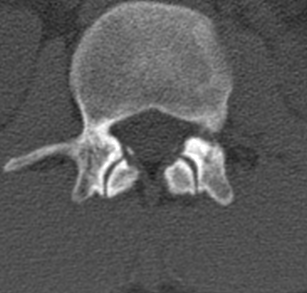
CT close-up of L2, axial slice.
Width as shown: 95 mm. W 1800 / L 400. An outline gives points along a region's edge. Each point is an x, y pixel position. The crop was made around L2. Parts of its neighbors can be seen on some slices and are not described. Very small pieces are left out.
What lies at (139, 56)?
The vertebral body of L2.
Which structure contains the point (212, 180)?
The left superior articular process of L2.
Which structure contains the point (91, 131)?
The right pedicle of L2.
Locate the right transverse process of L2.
Outline 75,139 76,146 72,157 55,155 15,172 5,172 2,169 9,158 17,154 49,143 62,143.